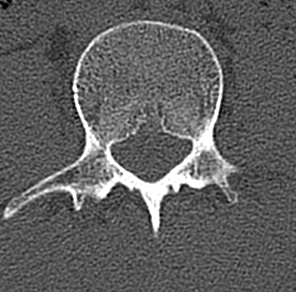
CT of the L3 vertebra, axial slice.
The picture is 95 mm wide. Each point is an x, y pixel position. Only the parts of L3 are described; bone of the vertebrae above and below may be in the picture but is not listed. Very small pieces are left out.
Findings: Of L3, the slice shows the vertebral body, both pedicles, the right transverse process, both laminae with the pars regions and the spinous process. On this slice the pedicles lie about 25 mm apart.
Position of the vertebral body of L3: (144, 76).
Position of the right pedicle of L3: (92, 153).
The left pedicle of L3 is at (203, 149).
Position of the right transverse process of L3: (57, 182).
Right lamina and pars region of L3: (86, 181).
Position of the left lamina and pars region of L3: (192, 172).
Spinous process of L3: (154, 209).